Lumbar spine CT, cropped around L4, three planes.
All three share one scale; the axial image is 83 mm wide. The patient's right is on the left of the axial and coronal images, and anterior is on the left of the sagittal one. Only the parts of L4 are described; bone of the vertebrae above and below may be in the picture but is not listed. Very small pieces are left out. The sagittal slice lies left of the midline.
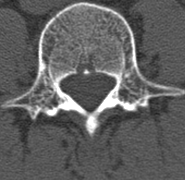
Image 1, axial, parts of L4: the vertebral body, both pedicles, both transverse processes and both laminae with the pars regions.
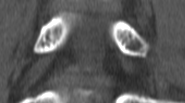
Image 2, coronal, parts of L4: the vertebral body and both pedicles.
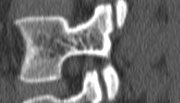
Image 3, sagittal, parts of L4: the vertebral body, the left pedicle, the left superior articular process, the left lamina and pars region and the left inferior articular process.
Summary: On image 1 the right pedicle is about 12 mm wide and the left pedicle about 12 mm. The interpedicular distance on image 1 is about 24 mm. Midline anteroposterior diameter of the bony canal: about 16 mm.